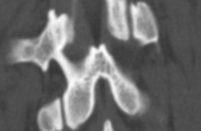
CT of the L3 vertebra, coronal slice.
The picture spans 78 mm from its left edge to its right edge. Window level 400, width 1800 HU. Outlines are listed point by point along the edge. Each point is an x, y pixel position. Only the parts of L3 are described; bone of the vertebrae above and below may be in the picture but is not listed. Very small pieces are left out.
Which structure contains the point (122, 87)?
The left lamina and pars region of L3.
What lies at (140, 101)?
The left inferior articular process of L3.
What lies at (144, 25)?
The left superior articular process of L3.
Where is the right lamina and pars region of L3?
Outline 42,33 49,43 70,41 65,53 75,64 83,59 90,45 103,44 103,78 97,83 95,109 87,121 81,120 75,103 63,95 66,80 58,64 53,60 49,69 42,71 31,61 36,39.
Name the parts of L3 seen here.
The right transverse process, both superior articular processes, both laminae with the pars regions and both inferior articular processes.